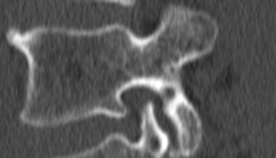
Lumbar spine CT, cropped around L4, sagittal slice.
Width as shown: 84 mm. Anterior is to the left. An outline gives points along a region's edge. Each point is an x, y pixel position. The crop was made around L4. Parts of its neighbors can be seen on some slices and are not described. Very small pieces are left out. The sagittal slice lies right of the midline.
Findings: Parts of L4 on this slice: the vertebral body, the right pedicle, the right superior articular process, the right lamina and pars region and the right inferior articular process.
Vertebral body of L4: outline 32,25 128,25 135,40 122,53 120,69 128,117 88,117 65,127 26,127 19,115 27,92 27,60 8,46 6,32 13,27 23,34.
The right pedicle of L4 is at outline 135,35 147,35 148,40 153,42 152,85 148,88 132,88 124,91 120,69 124,59 122,52 135,39.
Position of the right superior articular process of L4: outline 170,4 187,5 217,18 219,34 210,55 187,65 168,64 159,56 147,35 161,22 163,7.
Right lamina and pars region of L4: outline 153,43 159,55 169,64 186,65 182,70 181,78 182,87 189,100 175,97 173,100 163,101 157,94 146,89 152,84.
The right inferior articular process of L4 is at outline 174,97 192,100 194,106 203,114 204,132 201,145 190,157 181,157 176,133 161,113 163,101 172,100.